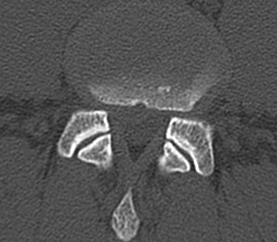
CT of the L5 vertebra, axial slice.
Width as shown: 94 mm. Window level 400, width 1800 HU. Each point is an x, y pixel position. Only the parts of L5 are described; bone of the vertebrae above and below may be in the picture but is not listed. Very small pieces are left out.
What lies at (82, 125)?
The right superior articular process of L5.
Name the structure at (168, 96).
The vertebral body of L5.
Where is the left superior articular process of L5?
(193, 136).